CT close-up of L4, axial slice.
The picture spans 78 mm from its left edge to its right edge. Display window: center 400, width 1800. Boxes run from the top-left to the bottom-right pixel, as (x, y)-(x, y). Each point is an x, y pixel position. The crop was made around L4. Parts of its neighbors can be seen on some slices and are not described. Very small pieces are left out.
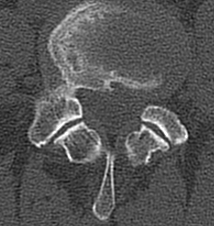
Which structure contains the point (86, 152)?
The right lamina of L4.
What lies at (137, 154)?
The left lamina of L4.
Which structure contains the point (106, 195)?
The spinous process of L4.
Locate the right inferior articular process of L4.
Box (53, 120)-(92, 157).
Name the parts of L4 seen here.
Both laminae, both inferior articular processes and the spinous process.